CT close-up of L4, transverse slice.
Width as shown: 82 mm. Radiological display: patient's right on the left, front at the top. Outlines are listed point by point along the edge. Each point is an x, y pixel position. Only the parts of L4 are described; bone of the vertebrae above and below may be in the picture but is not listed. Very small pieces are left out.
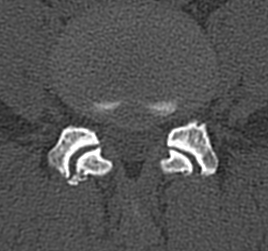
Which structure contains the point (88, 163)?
The right inferior articular process of L4.
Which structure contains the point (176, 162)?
The left inferior articular process of L4.
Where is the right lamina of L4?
Outline 103,158 110,159 114,168 106,177 101,178 95,175.
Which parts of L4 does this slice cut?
The right lamina and both inferior articular processes.